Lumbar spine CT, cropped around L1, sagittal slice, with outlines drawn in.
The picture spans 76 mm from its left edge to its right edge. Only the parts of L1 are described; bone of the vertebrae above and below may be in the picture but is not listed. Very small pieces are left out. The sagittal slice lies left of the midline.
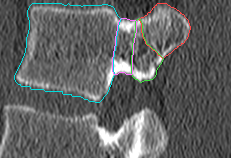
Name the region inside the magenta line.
The left pedicle of L1.
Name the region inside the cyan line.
The vertebral body of L1.
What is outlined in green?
The left lamina and pars region of L1.
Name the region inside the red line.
The left superior articular process of L1.